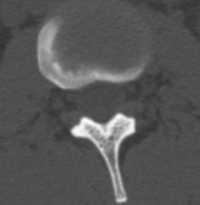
CT of the L2 vertebra, axial slice.
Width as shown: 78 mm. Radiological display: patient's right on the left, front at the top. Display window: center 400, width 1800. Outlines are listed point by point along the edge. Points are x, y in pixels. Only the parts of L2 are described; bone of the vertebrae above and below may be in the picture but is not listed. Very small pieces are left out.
Findings: The slice cuts L2 through the vertebral body, both laminae and the spinous process.
The vertebral body of L2 is at outline (50, 19) (59, 23) (58, 49) (67, 67) (73, 69) (84, 65) (118, 72) (141, 68) (140, 75) (121, 83) (98, 81) (80, 90) (63, 90) (53, 85) (39, 72) (36, 50) (39, 31).
Position of the right lamina of L2: outline (82, 117) (88, 117) (104, 125) (109, 147) (97, 148) (87, 139) (75, 138) (71, 135) (70, 129).
The left lamina of L2 is at outline (119, 112) (136, 119) (136, 132) (126, 138) (119, 148) (110, 148) (104, 125).
Position of the spinous process of L2: outline (98, 147) (119, 148) (119, 163) (128, 198) (126, 203) (115, 203) (109, 175).